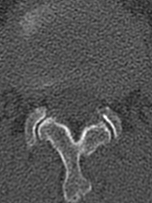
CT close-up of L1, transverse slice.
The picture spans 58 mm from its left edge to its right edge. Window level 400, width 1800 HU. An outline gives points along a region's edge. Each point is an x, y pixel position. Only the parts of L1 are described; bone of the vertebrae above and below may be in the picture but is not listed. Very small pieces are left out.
- Parts of L1 on this slice: both laminae, both inferior articular processes and the spinous process.
Position of the right lamina of L1: outline 53,117 69,126 76,140 76,150 56,151 45,141.
The left lamina of L1 is at outline 96,121 101,122 107,144 96,150 76,150 76,140 83,128.
The right inferior articular process of L1 is at outline 48,117 53,117 53,120 49,134 43,142 37,138 36,128 44,118.
The left inferior articular process of L1 is at outline 101,122 104,122 112,131 112,140 108,143 103,133.
Spinous process of L1: outline 57,150 95,150 82,160 83,173 92,190 77,202 65,200 62,187 65,168.